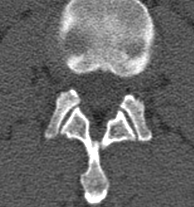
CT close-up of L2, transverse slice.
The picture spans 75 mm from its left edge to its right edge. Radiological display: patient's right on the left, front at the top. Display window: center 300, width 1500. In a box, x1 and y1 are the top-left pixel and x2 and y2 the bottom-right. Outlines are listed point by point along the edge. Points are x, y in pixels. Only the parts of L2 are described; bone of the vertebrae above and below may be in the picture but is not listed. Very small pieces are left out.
Of L2, the slice shows both laminae, both inferior articular processes and the spinous process.
Position of the right lamina of L2: box x1=66 y1=112 x2=96 y2=154.
The left lamina of L2 is at outline 115,117 127,141 115,143 107,148 103,147 94,153 96,141 99,142 103,137 107,121.
The right inferior articular process of L2 is at box x1=59 y1=108 x2=81 y2=136.
The left inferior articular process of L2 is at box x1=115 y1=111 x2=136 y2=141.
Spinous process of L2: box x1=79 y1=152 x2=111 y2=205.